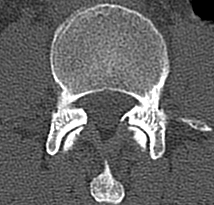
CT close-up of L4, transverse slice.
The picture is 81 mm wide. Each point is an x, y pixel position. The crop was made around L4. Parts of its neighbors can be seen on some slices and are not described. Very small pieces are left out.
Vertebral body of L4: (105, 46).
Right pedicle of L4: (64, 101).
Left pedicle of L4: (152, 101).
Position of the left transverse process of L4: (197, 124).
Right superior articular process of L4: (60, 125).
Position of the left superior articular process of L4: (152, 124).
Left lamina and pars region of L4: (163, 116).
- Of L4, the slice shows the vertebral body, both pedicles, the left transverse process, both superior articular processes and the left lamina and pars region.
- On this slice the left pedicle is about 9 mm wide.